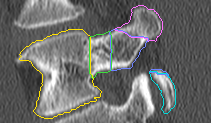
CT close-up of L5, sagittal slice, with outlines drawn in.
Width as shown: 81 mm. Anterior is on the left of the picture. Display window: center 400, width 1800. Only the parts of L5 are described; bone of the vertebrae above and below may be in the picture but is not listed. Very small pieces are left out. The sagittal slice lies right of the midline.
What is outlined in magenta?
The right superior articular process of L5.
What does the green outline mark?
The right pedicle of L5.
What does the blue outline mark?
The right lamina and pars region of L5.
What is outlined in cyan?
The right inferior articular process of L5.
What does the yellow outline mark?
The vertebral body of L5.